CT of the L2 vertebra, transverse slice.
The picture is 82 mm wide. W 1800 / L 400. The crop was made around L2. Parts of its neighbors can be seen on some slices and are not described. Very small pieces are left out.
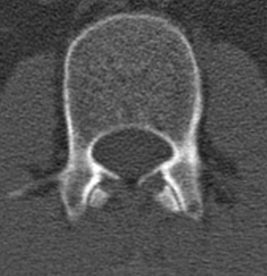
Of L2, the slice shows the vertebral body, both pedicles, the right transverse process, both superior articular processes and both laminae with the pars regions. Widths on this slice: right pedicle about 8 mm, left pedicle about 8 mm. On this slice the pedicles lie about 24 mm apart.